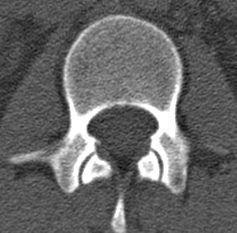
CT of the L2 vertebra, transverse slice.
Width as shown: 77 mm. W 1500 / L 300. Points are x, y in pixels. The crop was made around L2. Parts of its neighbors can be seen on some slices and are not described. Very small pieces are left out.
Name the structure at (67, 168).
The right superior articular process of L2.
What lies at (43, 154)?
The right transverse process of L2.
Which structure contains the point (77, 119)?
The right pedicle of L2.
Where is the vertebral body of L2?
(119, 60).